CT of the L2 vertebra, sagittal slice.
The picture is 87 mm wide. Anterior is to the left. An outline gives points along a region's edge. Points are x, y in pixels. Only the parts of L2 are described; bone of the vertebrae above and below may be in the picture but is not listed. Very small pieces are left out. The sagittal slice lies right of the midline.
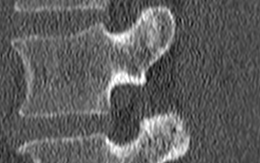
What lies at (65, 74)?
The vertebral body of L2.
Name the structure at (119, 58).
The right pedicle of L2.
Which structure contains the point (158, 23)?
The right superior articular process of L2.
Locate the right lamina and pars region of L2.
Outline 129,35 139,40 156,42 167,50 152,69 148,82 143,87 133,85 134,64.